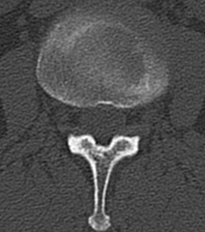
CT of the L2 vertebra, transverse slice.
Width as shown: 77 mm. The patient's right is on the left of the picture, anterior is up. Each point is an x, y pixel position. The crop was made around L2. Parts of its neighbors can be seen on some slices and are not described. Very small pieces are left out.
The vertebral body of L2 is at (90, 58).
The right lamina of L2 is at (85, 145).
Left lamina of L2: (121, 146).
Spinous process of L2: (99, 221).
Findings: The slice cuts L2 through the vertebral body, both laminae and the spinous process.